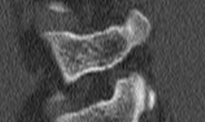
Lumbar spine CT, cropped around L5, sagittal slice.
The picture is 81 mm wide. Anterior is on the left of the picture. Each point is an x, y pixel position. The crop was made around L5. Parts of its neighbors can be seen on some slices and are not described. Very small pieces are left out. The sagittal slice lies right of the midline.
Findings: The slice cuts L5 through the vertebral body, the right pedicle, the right superior articular process, the right lamina and pars region and the right inferior articular process.
Vertebral body of L5: (61, 40).
Right pedicle of L5: (89, 46).
The right superior articular process of L5 is at (135, 26).
Right lamina and pars region of L5: (115, 49).
Right inferior articular process of L5: (151, 96).